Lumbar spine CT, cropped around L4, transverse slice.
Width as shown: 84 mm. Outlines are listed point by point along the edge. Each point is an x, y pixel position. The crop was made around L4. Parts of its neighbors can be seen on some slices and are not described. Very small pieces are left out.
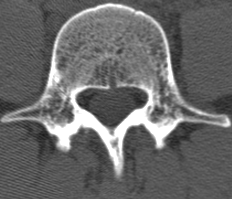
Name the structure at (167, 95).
The left pedicle of L4.
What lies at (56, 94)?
The right pedicle of L4.
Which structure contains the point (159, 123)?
The left lamina and pars region of L4.
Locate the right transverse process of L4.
Outline (36, 103) (40, 111) (34, 120) (16, 123) (0, 122) (4, 114).
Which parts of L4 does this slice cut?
The vertebral body, both pedicles, both transverse processes, both superior articular processes, both laminae with the pars regions and the spinous process.
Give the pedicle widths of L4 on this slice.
On this slice the right pedicle is about 12 mm wide and the left pedicle about 12 mm.